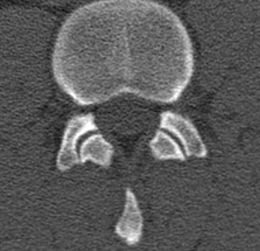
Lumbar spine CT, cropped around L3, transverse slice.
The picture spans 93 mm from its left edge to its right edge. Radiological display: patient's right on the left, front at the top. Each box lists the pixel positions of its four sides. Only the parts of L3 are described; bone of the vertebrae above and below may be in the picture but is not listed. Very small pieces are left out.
Of L3, the slice shows both laminae, both inferior articular processes and the spinous process.
Right lamina of L3: box left=93, top=139, right=114, bottom=168.
Position of the left lamina of L3: box left=148, top=137, right=166, bottom=161.
Right inferior articular process of L3: box left=78, top=132, right=104, bottom=164.
The left inferior articular process of L3 is at box left=154, top=130, right=187, bottom=161.
The spinous process of L3 is at box left=115, top=188, right=144, bottom=245.